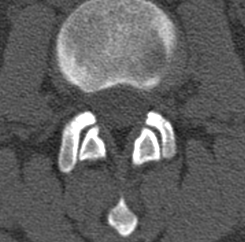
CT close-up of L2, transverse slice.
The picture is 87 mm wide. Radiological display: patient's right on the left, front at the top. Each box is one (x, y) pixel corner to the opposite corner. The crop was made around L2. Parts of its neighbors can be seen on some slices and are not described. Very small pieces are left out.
Findings: The slice cuts L2 through both laminae, both inferior articular processes and the spinous process.
Position of the right lamina of L2: box (90, 138) to (107, 162).
Position of the left lamina of L2: box (131, 134) to (153, 166).
Position of the right inferior articular process of L2: box (79, 130) to (100, 162).
The left inferior articular process of L2 is at box (141, 127) to (163, 162).
Position of the spinous process of L2: box (107, 197) to (138, 237).